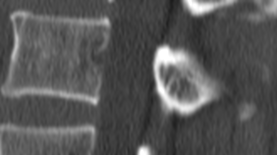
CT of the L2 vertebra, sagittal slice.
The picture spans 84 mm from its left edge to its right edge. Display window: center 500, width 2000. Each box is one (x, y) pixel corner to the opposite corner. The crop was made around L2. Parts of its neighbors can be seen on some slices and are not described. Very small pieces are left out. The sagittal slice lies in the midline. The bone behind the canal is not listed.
Position of the vertebral body of L2: box (0, 12) to (113, 104).
Parts of L2 on this slice: the vertebral body. Body height: about 27 mm anterior, 25 mm central, 27 mm posterior.